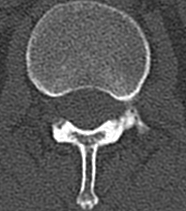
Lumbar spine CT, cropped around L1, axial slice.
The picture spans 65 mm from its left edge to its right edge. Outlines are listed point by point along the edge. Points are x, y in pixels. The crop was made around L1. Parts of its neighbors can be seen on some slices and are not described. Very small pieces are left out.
The slice cuts L1 through the vertebral body, the left pedicle, the right lamina, the left lamina and pars region and the spinous process.
The vertebral body of L1 is at outline 73,0 120,7 144,29 153,61 137,97 123,103 94,90 49,98 30,83 24,67 29,32 46,9.
Position of the left pedicle of L1: outline 136,97 133,101 132,105 137,110 139,117 124,116 124,112 127,108 124,102.
Right lamina of L1: outline 62,120 69,120 82,129 90,130 89,156 81,155 69,143 57,143 54,140 52,126.
Left lamina and pars region of L1: outline 123,115 140,117 149,129 144,134 139,134 132,127 127,130 118,142 104,145 99,149 96,157 90,156 90,130 108,119 117,119.
The spinous process of L1 is at outline 81,155 96,157 95,189 99,204 92,210 82,210 75,202 80,186.